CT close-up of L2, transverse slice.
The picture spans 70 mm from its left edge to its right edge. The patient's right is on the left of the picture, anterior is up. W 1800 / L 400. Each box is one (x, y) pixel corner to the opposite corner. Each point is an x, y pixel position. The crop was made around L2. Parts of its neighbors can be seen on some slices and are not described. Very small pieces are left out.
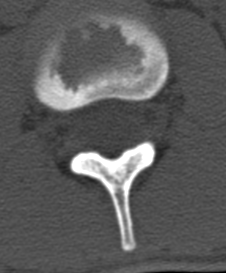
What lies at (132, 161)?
The left lamina of L2.
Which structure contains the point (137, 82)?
The vertebral body of L2.
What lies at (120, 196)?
The spinous process of L2.
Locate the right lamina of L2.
Box (69, 151) to (118, 186).